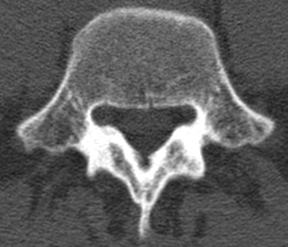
Lumbar spine CT, cropped around L5, transverse slice.
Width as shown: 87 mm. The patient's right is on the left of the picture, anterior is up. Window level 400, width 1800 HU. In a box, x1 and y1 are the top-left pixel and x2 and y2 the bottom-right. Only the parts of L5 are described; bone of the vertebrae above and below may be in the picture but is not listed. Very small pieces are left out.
The slice cuts L5 through the vertebral body, both pedicles, both transverse processes, both laminae with the pars regions and the spinous process.
Position of the vertebral body of L5: box x1=60 y1=6 x2=232 y2=112.
Right pedicle of L5: box x1=41 y1=84 x2=97 y2=115.
Position of the left pedicle of L5: box x1=192 y1=84 x2=249 y2=115.
The right transverse process of L5 is at box x1=14 y1=111 x2=47 y2=152.
Position of the left transverse process of L5: box x1=243 y1=110 x2=276 y2=143.
Right lamina and pars region of L5: box x1=38 y1=115 x2=144 y2=196.
Left lamina and pars region of L5: box x1=144 y1=115 x2=251 y2=194.
Position of the spinous process of L5: box x1=129 y1=188 x2=159 y2=241.